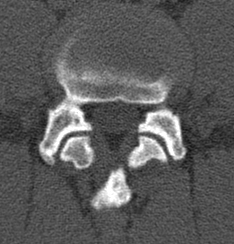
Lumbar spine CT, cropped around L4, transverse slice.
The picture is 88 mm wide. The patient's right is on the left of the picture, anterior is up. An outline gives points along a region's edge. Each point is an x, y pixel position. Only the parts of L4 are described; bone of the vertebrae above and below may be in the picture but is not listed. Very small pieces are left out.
Right lamina of L4: outline 90,141 95,151 95,161 88,169 75,169 72,163 82,153.
Left lamina of L4, in 2 parts: outline 117,168 124,169 126,178 112,176 113,170; outline 138,145 150,161 142,168 131,169 128,166 127,156.
Right inferior articular process of L4: outline 74,135 87,135 90,141 73,163 65,163 59,159 59,152 65,140.
Position of the left inferior articular process of L4: outline 140,135 149,135 158,140 167,152 168,161 166,163 150,161 139,148.
Position of the spinous process of L4: outline 109,176 126,178 126,182 132,191 131,199 127,204 118,208 104,207 96,211 91,207 91,198.
- The slice cuts L4 through both laminae, both inferior articular processes and the spinous process.